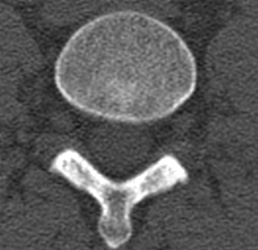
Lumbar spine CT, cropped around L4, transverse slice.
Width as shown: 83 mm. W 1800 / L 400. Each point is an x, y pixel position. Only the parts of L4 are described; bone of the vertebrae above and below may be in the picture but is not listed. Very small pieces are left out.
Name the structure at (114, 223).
The spinous process of L4.
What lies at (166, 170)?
The left lamina of L4.
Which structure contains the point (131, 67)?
The vertebral body of L4.
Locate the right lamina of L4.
(76, 169).